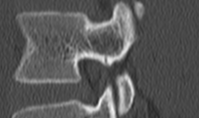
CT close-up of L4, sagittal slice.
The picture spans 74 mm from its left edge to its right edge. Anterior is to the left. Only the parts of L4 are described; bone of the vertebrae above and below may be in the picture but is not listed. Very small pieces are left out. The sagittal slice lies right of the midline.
- Parts of L4 on this slice: the vertebral body, the right pedicle, the right superior articular process, the right lamina and pars region and the right inferior articular process.